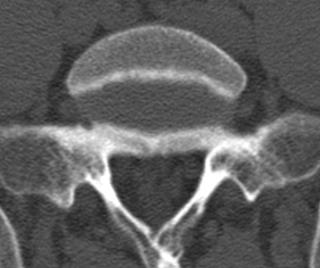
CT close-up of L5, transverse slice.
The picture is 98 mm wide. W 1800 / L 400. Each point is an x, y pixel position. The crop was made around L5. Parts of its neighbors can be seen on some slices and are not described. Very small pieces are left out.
The vertebral body of L5 is at (147, 53).
The slice cuts L5 through the vertebral body.